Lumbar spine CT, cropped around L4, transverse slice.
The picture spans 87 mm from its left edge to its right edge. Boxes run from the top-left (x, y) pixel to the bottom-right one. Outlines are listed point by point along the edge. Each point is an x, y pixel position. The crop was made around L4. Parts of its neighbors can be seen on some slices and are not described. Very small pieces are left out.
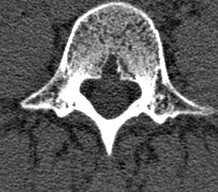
The slice cuts L4 through the vertebral body, both pedicles, both transverse processes and both laminae with the pars regions. On this slice the right pedicle is about 12 mm wide and the left pedicle about 12 mm. On this slice the pedicles lie about 24 mm apart.
Vertebral body of L4: box (60, 1) to (167, 83).
Position of the right pedicle of L4: box (44, 64) to (86, 93).
Left pedicle of L4: box (138, 69) to (180, 100).
Position of the right transverse process of L4: box (21, 86) to (47, 109).
The left transverse process of L4 is at box (179, 94) to (217, 116).
Right lamina and pars region of L4: outline 81,92 100,114 111,118 109,122 109,145 106,147 103,146 97,125 85,114 71,113 62,118 57,117 47,107 47,93.
Position of the left lamina and pars region of L4: outline 139,98 179,100 180,114 176,118 169,119 160,125 156,125 144,114 142,114 139,118 134,118 125,123 119,130 113,146 108,146 109,121 117,114 126,110.